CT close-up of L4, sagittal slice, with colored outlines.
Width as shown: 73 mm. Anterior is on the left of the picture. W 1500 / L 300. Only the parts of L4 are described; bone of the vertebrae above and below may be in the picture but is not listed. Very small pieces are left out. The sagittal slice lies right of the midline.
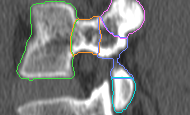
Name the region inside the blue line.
The right lamina and pars region of L4.
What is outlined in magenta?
The right superior articular process of L4.
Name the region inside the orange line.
The right pedicle of L4.
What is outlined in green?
The vertebral body of L4.
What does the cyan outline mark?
The right inferior articular process of L4.